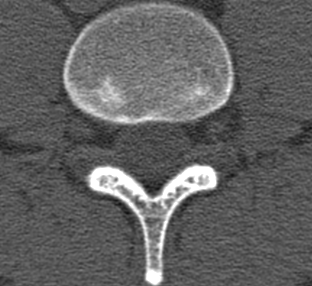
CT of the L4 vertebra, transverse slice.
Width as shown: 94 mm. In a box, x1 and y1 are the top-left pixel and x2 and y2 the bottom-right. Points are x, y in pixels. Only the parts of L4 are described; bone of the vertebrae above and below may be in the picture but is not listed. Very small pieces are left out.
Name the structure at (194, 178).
The left lamina of L4.
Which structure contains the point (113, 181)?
The right lamina of L4.
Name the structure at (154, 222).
The spinous process of L4.
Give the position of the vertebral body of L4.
Box x1=62 y1=1 x2=236 y2=126.
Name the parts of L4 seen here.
The vertebral body, both laminae and the spinous process.